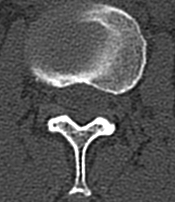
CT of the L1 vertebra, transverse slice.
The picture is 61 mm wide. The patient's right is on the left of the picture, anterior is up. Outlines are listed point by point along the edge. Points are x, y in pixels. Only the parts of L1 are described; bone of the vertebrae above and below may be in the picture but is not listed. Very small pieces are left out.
Parts of L1 on this slice: the vertebral body, both laminae and the spinous process.
The vertebral body of L1 is at outline 88,3 122,8 137,20 147,40 143,78 125,94 79,85 55,88 36,81 32,74 35,58 57,70 69,69 97,45 91,26 75,20 74,12.
Position of the right lamina of L1: outline 62,114 71,117 81,126 86,126 83,148 73,149 59,133 48,131 47,121.
Left lamina of L1: outline 99,116 115,124 114,133 99,137 88,147 83,147 85,125.
The spinous process of L1 is at outline 83,147 87,147 86,182 92,193 89,196 81,194 71,196 69,190 75,179 73,149.